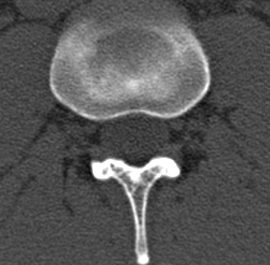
CT of the L2 vertebra, transverse slice.
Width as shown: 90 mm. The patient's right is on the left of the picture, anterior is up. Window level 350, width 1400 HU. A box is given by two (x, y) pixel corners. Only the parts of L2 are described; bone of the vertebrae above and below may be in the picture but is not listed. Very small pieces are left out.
Of L2, the slice shows the vertebral body, both laminae and the spinous process.
Position of the vertebral body of L2: box (48, 18)-(212, 122).
The right lamina of L2 is at box (90, 157)-(138, 191).
Left lamina of L2: box (137, 156)-(182, 189).
The spinous process of L2 is at box (125, 189)-(151, 264).